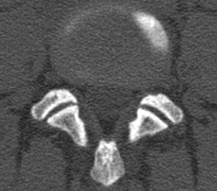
Lumbar spine CT, cropped around L4, transverse slice.
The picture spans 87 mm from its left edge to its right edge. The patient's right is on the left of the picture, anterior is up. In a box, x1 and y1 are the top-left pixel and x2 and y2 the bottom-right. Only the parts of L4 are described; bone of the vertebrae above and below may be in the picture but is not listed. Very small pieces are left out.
Of L4, the slice shows the vertebral body, both laminae, both inferior articular processes and the spinous process.
Position of the vertebral body of L4: box x1=131 y1=11 x2=166 y2=53.
The right lamina of L4 is at box x1=65 y1=118 x2=90 y2=146.
Left lamina of L4: box x1=124 y1=117 x2=149 y2=143.
Position of the right inferior articular process of L4: box x1=46 y1=105 x2=80 y2=132.
Position of the left inferior articular process of L4: box x1=137 y1=108 x2=169 y2=137.
The spinous process of L4 is at box x1=88 y1=145 x2=126 y2=187.